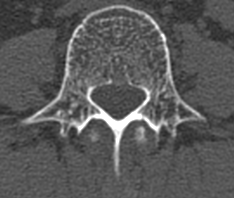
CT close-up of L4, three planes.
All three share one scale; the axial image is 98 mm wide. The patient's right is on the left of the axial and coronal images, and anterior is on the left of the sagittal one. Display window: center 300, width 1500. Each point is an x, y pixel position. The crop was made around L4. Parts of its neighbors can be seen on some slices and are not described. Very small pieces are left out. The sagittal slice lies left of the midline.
Image 1, axial, parts of L4: vertebral body of L4 at (116, 40); right pedicle of L4 at (73, 90); left pedicle of L4 at (162, 91); right transverse process of L4 at (49, 113); left transverse process of L4 at (187, 113); left superior articular process of L4 at (157, 133); right lamina and pars region of L4 at (71, 117); left lamina and pars region of L4 at (166, 117); spinous process of L4 at (117, 150).
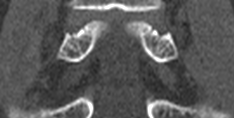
Image 2, coronal, parts of L4: vertebral body of L4 at (133, 28); right pedicle of L4 at (75, 47); left pedicle of L4 at (161, 47).
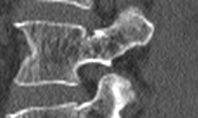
Image 3, sagittal, parts of L4: vertebral body of L4 at (51, 56); left pedicle of L4 at (91, 46); left superior articular process of L4 at (131, 25); left lamina and pars region of L4 at (114, 49).
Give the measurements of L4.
On image 1 the right pedicle is about 14 mm wide and the left pedicle about 13 mm. The interpedicular distance on image 1 is about 22 mm.